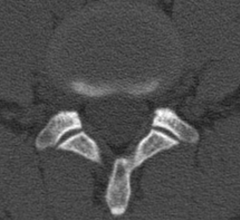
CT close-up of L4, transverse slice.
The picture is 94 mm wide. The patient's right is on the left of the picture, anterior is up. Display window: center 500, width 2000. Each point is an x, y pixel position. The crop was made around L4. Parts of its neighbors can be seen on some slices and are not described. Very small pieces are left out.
The slice cuts L4 through both laminae, both inferior articular processes and the spinous process.
Position of the right lamina of L4: (90, 150).
Left lamina of L4: (144, 150).
The right inferior articular process of L4 is at (73, 143).
The left inferior articular process of L4 is at (162, 141).
The spinous process of L4 is at (118, 193).